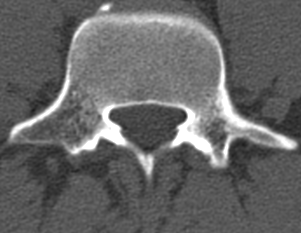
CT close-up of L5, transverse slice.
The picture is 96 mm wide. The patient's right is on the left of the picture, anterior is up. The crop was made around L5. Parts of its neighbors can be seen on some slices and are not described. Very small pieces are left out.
Of L5, the slice shows the vertebral body, both pedicles, both transverse processes, both laminae with the pars regions and the spinous process.